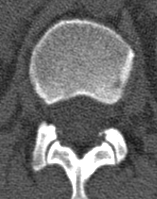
CT of the L1 vertebra, axial slice.
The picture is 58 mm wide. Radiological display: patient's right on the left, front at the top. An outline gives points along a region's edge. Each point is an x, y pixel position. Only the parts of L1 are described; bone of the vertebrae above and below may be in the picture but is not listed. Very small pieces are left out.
The slice cuts L1 through the vertebral body and both superior articular processes.
Position of the vertebral body of L1: outline 74,17 109,25 136,52 115,105 85,98 47,105 34,94 28,77 33,46 51,24.
Right superior articular process of L1: outline 42,123 53,124 56,127 57,139 51,142 47,150 46,166 42,170 34,171 32,168 32,153 37,130.
The left superior articular process of L1 is at outline 110,128 117,129 127,143 127,157 118,164 114,148 100,133.